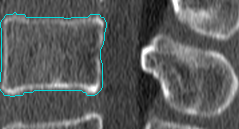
CT of the L4 vertebra, sagittal slice, with outlines drawn in.
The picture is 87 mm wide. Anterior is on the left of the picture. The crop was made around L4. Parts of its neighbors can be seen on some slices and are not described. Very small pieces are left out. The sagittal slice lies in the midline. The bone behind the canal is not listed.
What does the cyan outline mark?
The vertebral body of L4.